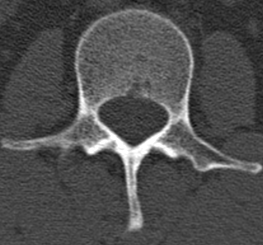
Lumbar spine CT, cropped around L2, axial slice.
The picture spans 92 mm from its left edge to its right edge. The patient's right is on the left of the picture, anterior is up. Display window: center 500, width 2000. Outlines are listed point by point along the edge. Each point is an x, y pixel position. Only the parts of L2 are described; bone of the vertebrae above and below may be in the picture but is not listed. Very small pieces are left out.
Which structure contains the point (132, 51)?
The vertebral body of L2.
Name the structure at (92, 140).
The right lamina and pars region of L2.
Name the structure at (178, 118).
The left pedicle of L2.
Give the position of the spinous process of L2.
Outline (123, 163) (141, 163) (137, 179) (144, 224) (139, 231) (126, 231) (128, 199) (125, 191).
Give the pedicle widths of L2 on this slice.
On this slice the right pedicle is about 8 mm wide and the left pedicle about 8 mm.